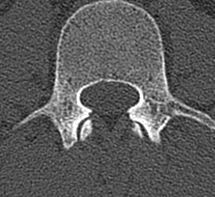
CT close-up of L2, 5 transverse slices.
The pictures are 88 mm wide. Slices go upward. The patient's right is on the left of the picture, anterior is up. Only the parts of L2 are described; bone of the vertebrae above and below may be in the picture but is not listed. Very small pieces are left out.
Image 1, axial, parts of L2: both inferior articular processes.
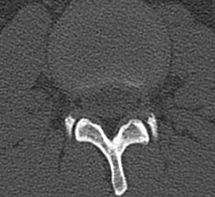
Image 2, axial, parts of L2: both laminae, both inferior articular processes and the spinous process.
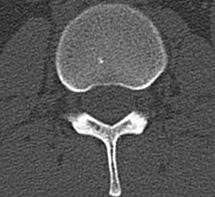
Image 3, axial, parts of L2: the vertebral body, both laminae and the spinous process.
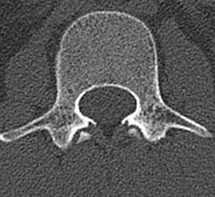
Image 4, axial, parts of L2: the vertebral body, both pedicles, both transverse processes, both superior articular processes and both laminae with the pars regions.
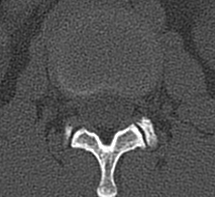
Image 5, axial, parts of L2: both superior articular processes.
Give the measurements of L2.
Widths on image 4: right pedicle about 10 mm, left pedicle about 11 mm. On image 4 the pedicles lie about 22 mm apart. The bony canal measures about 16 mm from front to back in the midline. The body is about 40 mm wide and 31 mm deep at mid-height.